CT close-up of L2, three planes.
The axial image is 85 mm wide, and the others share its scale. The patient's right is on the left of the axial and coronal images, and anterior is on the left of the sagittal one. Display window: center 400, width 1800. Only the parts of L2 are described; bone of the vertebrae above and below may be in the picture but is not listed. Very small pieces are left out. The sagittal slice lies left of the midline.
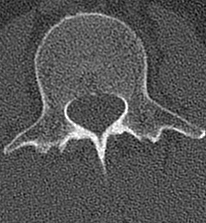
Image 1, axial, parts of L2: the vertebral body, both pedicles, both transverse processes, both laminae with the pars regions and the spinous process.
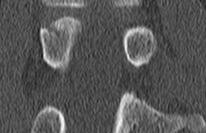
Image 2, coronal, parts of L2: the vertebral body and both pedicles.
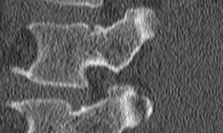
Image 3, sagittal, parts of L2: the vertebral body, the left pedicle, the left superior articular process, the left lamina and pars region and the left inferior articular process.
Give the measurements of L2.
Summary: Width of the left pedicle on image 1: about 11 mm. Midline anteroposterior diameter of the bony canal: about 15 mm.